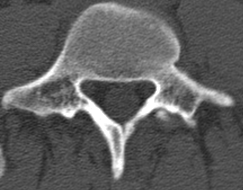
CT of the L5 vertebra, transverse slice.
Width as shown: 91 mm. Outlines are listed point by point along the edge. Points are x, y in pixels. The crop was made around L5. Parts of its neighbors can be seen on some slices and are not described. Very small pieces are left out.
Findings: Parts of L5 on this slice: the vertebral body, both pedicles, both transverse processes, both laminae with the pars regions and the spinous process.
Vertebral body of L5: outline 95,2 153,12 178,37 180,60 145,83 92,82 70,70 56,58 78,14.
Right pedicle of L5: outline 56,60 86,79 80,89 25,89 25,84 47,71.
Left pedicle of L5: outline 175,65 192,79 208,87 205,91 155,91 155,85 151,80.
The right transverse process of L5 is at outline 25,84 25,110 8,108 1,104 0,100 6,91.
Left transverse process of L5: outline 205,88 222,91 233,97 236,102 235,107 219,108 211,102 201,102.
Right lamina and pars region of L5: outline 25,89 81,89 110,117 120,123 118,136 103,136 91,117 84,111 79,112 73,120 67,120 58,114 41,118 26,111.
Left lamina and pars region of L5: outline 155,91 204,91 202,104 194,117 196,127 190,129 179,115 157,109 137,126 130,137 118,136 119,122 130,119.
Position of the spinous process of L5: outline 103,136 129,137 126,143 125,172 118,181 112,179 110,153.